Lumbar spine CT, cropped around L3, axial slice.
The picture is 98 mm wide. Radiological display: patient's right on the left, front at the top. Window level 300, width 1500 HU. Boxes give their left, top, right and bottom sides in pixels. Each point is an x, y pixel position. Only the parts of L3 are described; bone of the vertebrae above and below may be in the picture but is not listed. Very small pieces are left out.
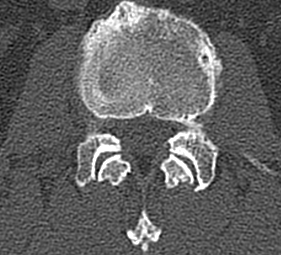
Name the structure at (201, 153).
The left superior articular process of L3.
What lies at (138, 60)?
The vertebral body of L3.
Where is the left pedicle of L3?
Box left=181, top=120, right=206, bottom=134.
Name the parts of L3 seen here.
The vertebral body, the left pedicle, the left transverse process and both superior articular processes.